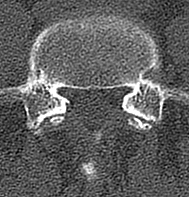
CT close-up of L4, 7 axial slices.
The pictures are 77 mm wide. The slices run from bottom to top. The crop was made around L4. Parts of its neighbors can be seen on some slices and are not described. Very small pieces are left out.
Image 1, axial, parts of L4: both inferior articular processes and the spinous process.
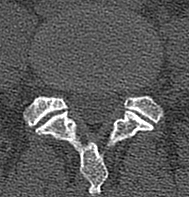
Image 2, axial, parts of L4: both laminae, both inferior articular processes and the spinous process.
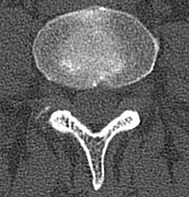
Image 3, axial, parts of L4: the vertebral body, both laminae and the spinous process.
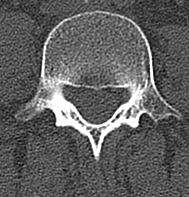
Image 4, axial, parts of L4: the vertebral body, both pedicles, both transverse processes, both laminae with the pars regions and the spinous process.
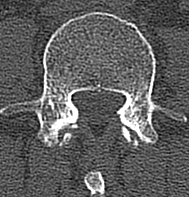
Image 5, axial, parts of L4: the vertebral body, both pedicles, both transverse processes, both superior articular processes and both laminae with the pars regions.
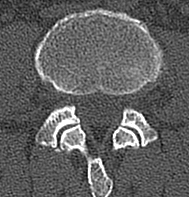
Image 6, axial, parts of L4: the vertebral body and both superior articular processes.
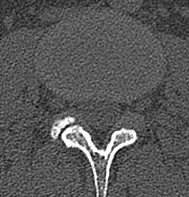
Image 7, axial, parts of L4: the right superior articular process.
- On image 5 the right pedicle is about 13 mm wide and the left pedicle about 12 mm.
- The interpedicular distance on image 5 is about 22 mm.
- The bony canal measures about 14 mm from front to back in the midline.
- The body is about 46 mm wide and 32 mm deep at mid-height.